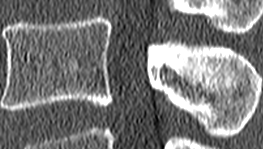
CT close-up of L4, sagittal slice.
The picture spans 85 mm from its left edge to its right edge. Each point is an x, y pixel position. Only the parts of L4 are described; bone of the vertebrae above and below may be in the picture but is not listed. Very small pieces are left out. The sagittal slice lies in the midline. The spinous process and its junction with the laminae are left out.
Vertebral body of L4: (45, 63).
- Parts of L4 on this slice: the vertebral body.
- The body is about 29 mm high at the front, 26 mm centrally and 29 mm at the back.